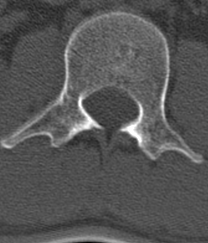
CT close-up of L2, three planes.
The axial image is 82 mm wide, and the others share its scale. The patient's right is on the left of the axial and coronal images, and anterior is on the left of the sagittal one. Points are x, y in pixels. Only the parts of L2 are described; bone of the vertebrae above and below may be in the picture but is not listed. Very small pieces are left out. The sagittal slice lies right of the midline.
Image 1, axial, parts of L2: vertebral body of L2 at (118, 51); right pedicle of L2 at (64, 101); left pedicle of L2 at (151, 112); right transverse process of L2 at (34, 126); left transverse process of L2 at (177, 143); right superior articular process of L2 at (64, 138); left superior articular process of L2 at (144, 147); right lamina and pars region of L2 at (63, 122); left lamina and pars region of L2 at (157, 134).
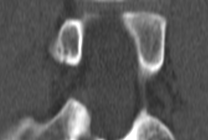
Image 2, coronal, parts of L2: vertebral body of L2 at (147, 29); right pedicle of L2 at (67, 48); left pedicle of L2 at (152, 62).
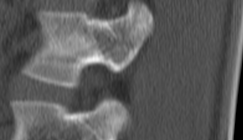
Image 3, sagittal, parts of L2: vertebral body of L2 at (67, 35); right pedicle of L2 at (99, 55); right superior articular process of L2 at (137, 25); right lamina and pars region of L2 at (122, 53).
Summary: Widths on image 1: right pedicle about 10 mm, left pedicle about 11 mm. The interpedicular distance on image 1 is about 21 mm.